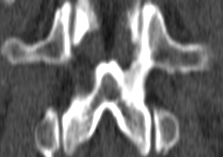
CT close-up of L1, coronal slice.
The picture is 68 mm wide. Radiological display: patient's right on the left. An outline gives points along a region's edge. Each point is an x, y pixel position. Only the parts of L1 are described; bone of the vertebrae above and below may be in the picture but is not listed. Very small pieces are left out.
The slice cuts L1 through both transverse processes, both superior articular processes, both laminae with the pars regions and both inferior articular processes.
Right transverse process of L1: outline 7,38 21,38 29,44 38,44 34,62 26,65 10,64 2,53.
Position of the left transverse process of L1: outline 193,43 214,49 217,60 213,69 200,74 185,73 179,44.
The right superior articular process of L1 is at outline 66,0 73,6 71,30 74,43 72,48 51,53 46,46 46,38 52,24 53,13.
The left superior articular process of L1 is at outline 145,2 155,2 165,18 168,34 159,51 143,51 136,44.
The right lamina and pars region of L1 appears in 2 pieces: outline 46,38 46,45 52,53 72,48 73,57 68,66 34,62 38,43; outline 99,61 108,61 108,110 96,133 83,141 78,121 68,107 74,94 90,90 91,74.
The left lamina and pars region of L1 is at outline 167,34 179,44 185,74 167,74 158,67 150,73 146,81 148,109 138,117 130,139 108,111 108,61 118,61 127,70 135,49 158,51.
Right inferior articular process of L1: outline 66,109 78,120 83,137 82,144 71,155 66,154 62,145 61,116.
Left inferior articular process of L1: outline 148,109 152,116 152,149 150,154 143,156 139,155 131,138 138,116.